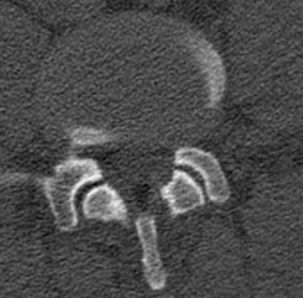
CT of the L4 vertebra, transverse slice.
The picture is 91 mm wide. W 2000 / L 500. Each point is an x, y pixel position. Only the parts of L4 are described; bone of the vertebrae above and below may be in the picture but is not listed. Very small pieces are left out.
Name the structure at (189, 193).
The left inferior articular process of L4.
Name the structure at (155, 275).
The spinous process of L4.
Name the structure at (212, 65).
The vertebral body of L4.
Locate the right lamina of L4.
(116, 211); (142, 224).